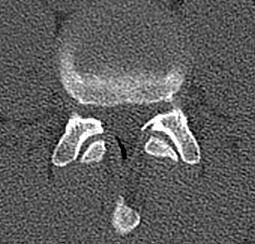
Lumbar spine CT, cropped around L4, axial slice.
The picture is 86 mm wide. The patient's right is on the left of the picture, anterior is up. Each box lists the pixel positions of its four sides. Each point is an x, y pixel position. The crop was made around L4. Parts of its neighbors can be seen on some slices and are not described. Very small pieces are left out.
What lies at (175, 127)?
The left superior articular process of L4.
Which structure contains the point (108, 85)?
The vertebral body of L4.
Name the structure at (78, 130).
The right superior articular process of L4.
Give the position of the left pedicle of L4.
Box left=166, top=101, right=183, bottom=115.